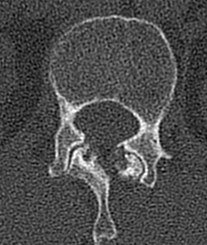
CT close-up of L1, axial slice.
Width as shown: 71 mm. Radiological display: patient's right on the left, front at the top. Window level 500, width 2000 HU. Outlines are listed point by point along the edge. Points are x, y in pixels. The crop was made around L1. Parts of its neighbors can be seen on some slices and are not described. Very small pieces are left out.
- The slice cuts L1 through the vertebral body, both pedicles, both superior articular processes and the left lamina and pars region.
- The interpedicular distance on this slice is about 22 mm.
Position of the vertebral body of L1: outline 107,12 147,17 172,44 180,73 161,127 112,104 59,108 52,95 46,71 56,38 72,22.
The right pedicle of L1 is at outline 61,106 82,109 75,120 75,127 59,127 59,108.
The left pedicle of L1 is at outline 139,118 159,122 160,138 138,134.
Position of the right superior articular process of L1: outline 67,126 76,127 84,132 85,143 72,152 69,173 51,177 48,167 54,157 54,136 61,128.
Position of the left superior articular process of L1: outline 136,133 159,146 160,156 156,166 158,180 155,187 145,187 140,183 142,165 126,152 122,144.
The left lamina and pars region of L1 is at outline 139,135 143,136 150,136 154,138 159,139 160,140 160,143 165,152 163,153 164,157 158,162 158,159 160,155 160,151 159,150 159,147 158,145 148,140 146,140 143,137.